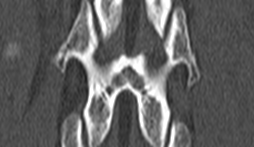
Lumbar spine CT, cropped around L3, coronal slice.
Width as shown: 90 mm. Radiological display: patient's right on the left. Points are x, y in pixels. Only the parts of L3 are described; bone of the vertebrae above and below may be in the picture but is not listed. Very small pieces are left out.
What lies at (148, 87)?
The left lamina and pars region of L3.
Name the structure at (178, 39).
The left superior articular process of L3.
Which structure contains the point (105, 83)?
The right lamina and pars region of L3.
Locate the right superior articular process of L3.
(83, 28).